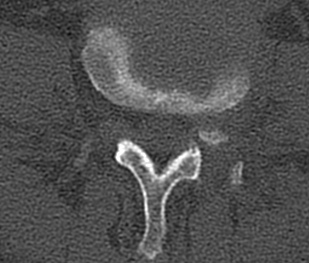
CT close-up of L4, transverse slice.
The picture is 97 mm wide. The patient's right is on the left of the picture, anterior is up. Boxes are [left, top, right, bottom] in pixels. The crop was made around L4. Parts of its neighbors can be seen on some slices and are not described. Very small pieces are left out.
Findings: Of L4, the slice shows the vertebral body, both laminae and the spinous process.
The vertebral body of L4 is at box [78, 23, 251, 117].
The right lamina of L4 is at box [114, 138, 157, 188].
The left lamina of L4 is at box [156, 143, 202, 190].
Spinous process of L4: box [137, 186, 172, 261].